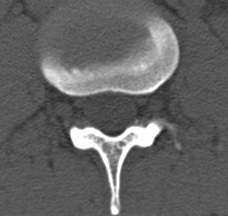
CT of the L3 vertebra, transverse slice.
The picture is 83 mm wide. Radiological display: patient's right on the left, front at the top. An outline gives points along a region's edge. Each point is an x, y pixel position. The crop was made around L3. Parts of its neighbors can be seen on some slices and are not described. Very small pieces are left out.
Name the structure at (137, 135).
The left lamina of L3.
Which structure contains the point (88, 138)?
The right lamina of L3.
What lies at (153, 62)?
The vertebral body of L3.
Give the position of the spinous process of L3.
Outline (113, 153) (128, 154) (121, 175) (121, 211) (118, 215) (112, 215) (109, 211) (110, 190) (100, 159) (101, 154).
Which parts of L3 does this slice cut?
The vertebral body, both laminae and the spinous process.